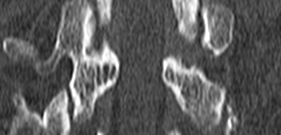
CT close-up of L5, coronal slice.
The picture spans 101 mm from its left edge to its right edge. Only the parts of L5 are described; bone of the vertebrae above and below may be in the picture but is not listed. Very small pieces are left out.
Findings: Of L5, the slice shows the right transverse process, both superior articular processes, both laminae with the pars regions and both inferior articular processes.